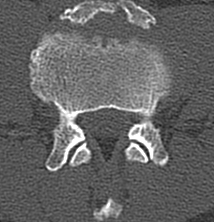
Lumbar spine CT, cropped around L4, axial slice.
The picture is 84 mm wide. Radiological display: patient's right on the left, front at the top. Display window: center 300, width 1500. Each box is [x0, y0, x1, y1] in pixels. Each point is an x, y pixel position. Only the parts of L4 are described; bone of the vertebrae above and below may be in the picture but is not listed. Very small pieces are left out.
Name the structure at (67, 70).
The vertebral body of L4.
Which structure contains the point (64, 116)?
The right pedicle of L4.
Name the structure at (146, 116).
The left pedicle of L4.
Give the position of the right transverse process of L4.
Box [7, 130, 28, 136].
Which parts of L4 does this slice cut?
The vertebral body, both pedicles, the right transverse process, both superior articular processes and the right lamina and pars region.